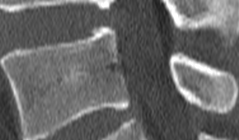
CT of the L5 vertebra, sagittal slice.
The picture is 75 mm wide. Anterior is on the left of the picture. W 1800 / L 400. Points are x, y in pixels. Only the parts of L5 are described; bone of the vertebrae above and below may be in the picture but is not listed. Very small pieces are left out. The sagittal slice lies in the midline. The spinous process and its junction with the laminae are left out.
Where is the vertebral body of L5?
(54, 85).
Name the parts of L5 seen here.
The vertebral body.
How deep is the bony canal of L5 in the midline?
Midline anteroposterior diameter of the bony canal: about 14 mm.